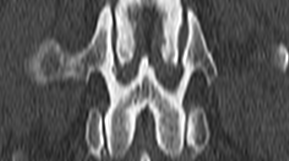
CT close-up of L3, coronal slice.
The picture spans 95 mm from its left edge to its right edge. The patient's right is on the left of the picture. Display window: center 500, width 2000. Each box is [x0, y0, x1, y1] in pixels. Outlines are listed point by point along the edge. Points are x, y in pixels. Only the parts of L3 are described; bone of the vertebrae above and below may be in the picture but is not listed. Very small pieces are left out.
Findings: Parts of L3 on this slice: both transverse processes, both superior articular processes, both laminae with the pars regions and both inferior articular processes.
Right transverse process of L3: box [25, 39, 75, 85].
The left transverse process of L3 is at box [269, 44, 288, 71].
Position of the right superior articular process of L3: box [92, 0, 115, 62].
Left superior articular process of L3: box [181, 7, 207, 67].
Position of the right lamina and pars region of L3: outline 92,39 95,55 102,62 115,62 118,78 125,84 136,74 139,59 146,53 146,109 138,120 133,145 129,145 122,120 105,109 108,93 101,74 94,72 90,81 72,80 74,55.
The left lamina and pars region of L3 is at outline 207,45 218,67 218,78 213,85 208,86 201,72 194,73 186,95 186,107 173,115 168,125 164,150 159,150 154,135 152,115 146,109 146,53 162,84 168,89 174,89 181,76 182,67 199,67 203,64 207,54.
Position of the right inferior articular process of L3: box [103, 108, 130, 159].
Position of the left inferior articular process of L3: box [163, 107, 188, 158].